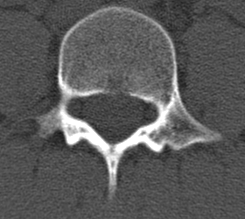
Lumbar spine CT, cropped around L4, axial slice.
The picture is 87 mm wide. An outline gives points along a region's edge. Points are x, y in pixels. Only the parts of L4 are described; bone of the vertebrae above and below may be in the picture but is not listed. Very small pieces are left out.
- Of L4, the slice shows the vertebral body, both pedicles, the left transverse process, both laminae with the pars regions and the spinous process.
- Widths on this slice: right pedicle about 5 mm, left pedicle about 10 mm.
- The interpedicular distance on this slice is about 30 mm.
Vertebral body of L4: outline 108,5 146,12 169,31 177,45 182,98 154,104 124,96 74,99 57,88 62,34.
Position of the right pedicle of L4: outline 58,88 74,97 69,106 71,116 47,113 58,99.
Position of the left pedicle of L4: outline 179,97 191,114 188,124 153,122 157,112 152,103.
Left transverse process of L4: outline 192,117 213,131 221,133 226,140 194,143 188,125.
Position of the right lamina and pars region of L4: outline 45,113 70,115 86,120 107,141 113,143 111,157 104,158 85,141 69,147 60,132 41,138 40,121.
Left lamina and pars region of L4: outline 152,122 188,124 194,144 178,152 166,148 160,154 140,144 129,149 121,158 111,157 113,143 124,139 139,126.
Spinous process of L4: outline 106,157 120,157 113,203 107,202 109,192.